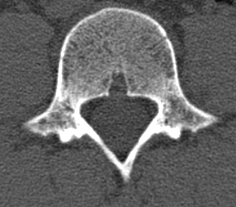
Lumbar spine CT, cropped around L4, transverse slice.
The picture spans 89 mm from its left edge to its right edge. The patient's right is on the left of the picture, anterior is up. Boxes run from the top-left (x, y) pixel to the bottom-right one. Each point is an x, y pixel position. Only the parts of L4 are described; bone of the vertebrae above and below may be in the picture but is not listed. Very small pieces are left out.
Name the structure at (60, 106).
The right pedicle of L4.
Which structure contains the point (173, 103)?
The left pedicle of L4.
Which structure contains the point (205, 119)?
The left transverse process of L4.
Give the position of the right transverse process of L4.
Box (23, 112) to (44, 133).
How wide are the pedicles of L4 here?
Widths on this slice: right pedicle about 12 mm, left pedicle about 12 mm.